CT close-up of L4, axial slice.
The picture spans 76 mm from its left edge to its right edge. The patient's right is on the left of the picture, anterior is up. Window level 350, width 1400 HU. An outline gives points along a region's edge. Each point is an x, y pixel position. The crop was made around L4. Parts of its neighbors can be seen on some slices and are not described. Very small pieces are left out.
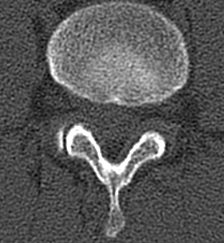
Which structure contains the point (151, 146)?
The left lamina of L4.
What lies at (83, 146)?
The right lamina of L4.
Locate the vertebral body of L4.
Outline 111,0 152,5 183,30 192,69 174,98 119,108 73,97 52,82 44,50 54,27 76,9.
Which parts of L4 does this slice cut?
The vertebral body, both laminae, the right inferior articular process and the spinous process.